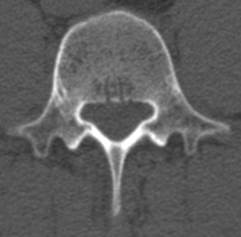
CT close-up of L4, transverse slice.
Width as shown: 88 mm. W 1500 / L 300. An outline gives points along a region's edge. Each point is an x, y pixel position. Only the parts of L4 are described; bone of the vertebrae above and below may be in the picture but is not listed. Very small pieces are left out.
{"vertebral body of L4": "outline 116,8 136,12 162,32 184,92 150,109 142,102 82,107 49,97 53,57 66,29", "right pedicle of L4": "outline 48,96 84,107 85,120 39,120", "left pedicle of L4": "outline 182,92 194,107 196,120 144,120 152,113 151,106", "right transverse process of L4": "outline 38,118 40,120 33,144 23,137 6,136 4,134 5,130 17,126 19,123", "left transverse process of L4": "outline 194,111 228,125 230,129 202,139 198,133", "right lamina and pars region of L4": "outline 84,118 96,123 112,138 118,138 116,155 105,155 92,138 88,138 81,149 73,152 67,151 58,139 55,139 49,155 44,160 34,157 32,144 40,120 84,120", "left lamina and pars region of L4": "outline 147,117 144,119 196,120 198,132 202,137 199,150 194,156 186,155 180,138 176,135 165,148 158,148 148,138 145,138 130,155 116,155 118,138 126,135 139,121", "spinous process of L4": "outline 105,155 129,155 122,183 122,212 118,216 112,216 109,209 111,182"}
Of L4, the slice shows the vertebral body, both pedicles, both transverse processes, both laminae with the pars regions and the spinous process.